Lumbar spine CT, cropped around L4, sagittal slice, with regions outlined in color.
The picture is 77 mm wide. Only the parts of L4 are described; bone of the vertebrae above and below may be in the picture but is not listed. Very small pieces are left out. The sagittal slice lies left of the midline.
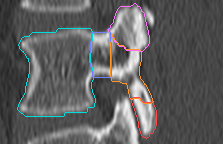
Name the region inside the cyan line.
The vertebral body of L4.
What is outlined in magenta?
The left superior articular process of L4.
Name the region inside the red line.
The left inferior articular process of L4.
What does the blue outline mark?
The left pedicle of L4.
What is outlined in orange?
The left lamina and pars region of L4.